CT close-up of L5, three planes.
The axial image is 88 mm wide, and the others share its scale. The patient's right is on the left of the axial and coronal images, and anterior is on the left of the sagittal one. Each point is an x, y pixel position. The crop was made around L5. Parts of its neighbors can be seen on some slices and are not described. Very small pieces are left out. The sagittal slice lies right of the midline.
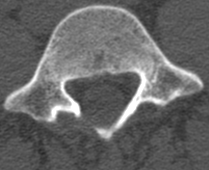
Image 1, axial, parts of L5: vertebral body of L5 at (94, 40); right pedicle of L5 at (42, 81); left pedicle of L5 at (161, 66); right transverse process of L5 at (16, 102); left transverse process of L5 at (184, 81); right lamina and pars region of L5 at (44, 108); left lamina and pars region of L5 at (158, 90).
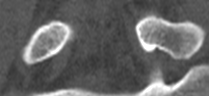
Image 2, coronal, parts of L5: vertebral body of L5 at (69, 32); right pedicle of L5 at (49, 39); left pedicle of L5 at (143, 29); left transverse process of L5 at (188, 37); left superior articular process of L5 at (150, 16); left lamina and pars region of L5 at (161, 40).
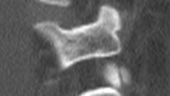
Image 3, sagittal, parts of L5: vertebral body of L5 at (59, 39); right pedicle of L5 at (82, 37); right superior articular process of L5 at (107, 17); right lamina and pars region of L5 at (106, 44); right inferior articular process of L5 at (125, 74).
Midline anteroposterior diameter of the bony canal: about 18 mm.